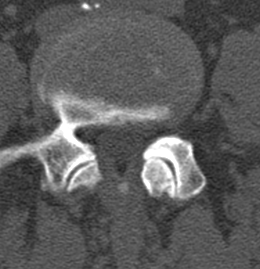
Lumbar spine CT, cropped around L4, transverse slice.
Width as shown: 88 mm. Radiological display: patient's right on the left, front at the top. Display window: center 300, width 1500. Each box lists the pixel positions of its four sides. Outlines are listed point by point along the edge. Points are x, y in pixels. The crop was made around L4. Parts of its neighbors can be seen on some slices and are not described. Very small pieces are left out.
Position of the left lamina of L4: outline (145, 164) (145, 173) (149, 181) (163, 194) (160, 198) (151, 197) (141, 183) (140, 171).
Right inferior articular process of L4: box left=66, top=161, right=101, bottom=191.
The left inferior articular process of L4 is at box left=145, top=156, right=183, bottom=199.
The slice cuts L4 through the left lamina and both inferior articular processes.